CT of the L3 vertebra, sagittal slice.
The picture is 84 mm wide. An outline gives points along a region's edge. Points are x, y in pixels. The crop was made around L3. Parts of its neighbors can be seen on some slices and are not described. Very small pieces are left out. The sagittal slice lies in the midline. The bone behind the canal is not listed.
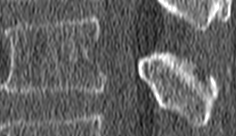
Of L3, the slice shows the vertebral body. The body is about 25 mm high at the front, 24 mm centrally and 28 mm at the back.
Vertebral body of L3: outline 88,16 97,16 102,26 105,92 1,92 9,69 3,27.